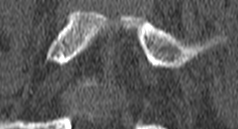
CT of the L4 vertebra, coronal slice.
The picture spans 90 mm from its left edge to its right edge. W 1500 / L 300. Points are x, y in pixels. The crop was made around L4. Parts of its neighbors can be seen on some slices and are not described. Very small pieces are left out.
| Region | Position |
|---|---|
| vertebral body of L4 | (88, 25); (86, 81) |
| right pedicle of L4 | (66, 46) |
| left pedicle of L4 | (161, 49) |
| left transverse process of L4 | (189, 51) |
Of L4, the slice shows the vertebral body, both pedicles and the left transverse process. On this slice the right pedicle is about 10 mm wide and the left pedicle about 15 mm. The interpedicular distance on this slice is about 24 mm.